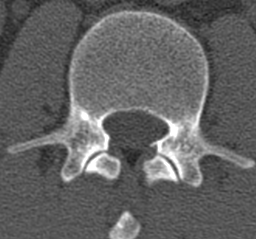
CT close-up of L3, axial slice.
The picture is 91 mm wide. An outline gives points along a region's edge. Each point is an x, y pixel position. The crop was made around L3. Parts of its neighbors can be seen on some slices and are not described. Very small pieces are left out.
The slice cuts L3 through the vertebral body, both pedicles, both transverse processes, both superior articular processes and both laminae with the pars regions. Width of the left pedicle on this slice: about 12 mm.
{"vertebral body of L3": "outline (125, 8) (167, 14) (203, 44) (211, 85) (201, 114) (161, 122) (141, 113) (107, 119) (68, 107) (73, 47) (99, 18)", "right pedicle of L3": "outline (69, 107) (81, 112) (101, 114) (107, 117) (101, 126) (79, 125) (61, 130)", "left pedicle of L3": "outline (193, 114) (201, 114) (203, 136) (168, 132) (165, 120)", "right transverse process of L3": "outline (58, 129) (62, 130) (63, 136) (59, 145) (31, 149) (17, 155) (7, 153) (8, 146) (14, 143) (30, 140)", "left transverse process of L3": "outline (203, 136) (217, 145) (253, 159) (255, 166) (242, 169) (223, 159) (205, 154)", "right superior articular process of L3": "outline (95, 130) (107, 131) (111, 138) (110, 147) (88, 162) (84, 174) (71, 183) (64, 183) (60, 179) (63, 161) (80, 138)", "left superior articular process of L3": "outline (166, 134) (181, 139) (195, 154) (204, 178) (200, 187) (189, 187) (181, 182) (171, 162) (156, 151) (153, 143)", "right lamina and pars region of L3": "outline (78, 125) (103, 125) (106, 131) (96, 130) (85, 135) (67, 155) (67, 151) (59, 145) (63, 137) (62, 130)", "left lamina and pars region of L3": "outline (167, 132) (203, 136) (203, 148) (206, 155) (198, 161) (180, 139) (167, 135)"}